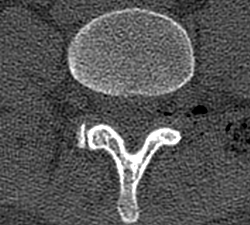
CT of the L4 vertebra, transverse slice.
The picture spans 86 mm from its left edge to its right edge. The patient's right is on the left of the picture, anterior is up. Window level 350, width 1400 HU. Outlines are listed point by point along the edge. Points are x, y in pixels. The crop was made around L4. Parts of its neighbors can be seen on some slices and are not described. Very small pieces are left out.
Of L4, the slice shows the vertebral body, both laminae and the spinous process.
The vertebral body of L4 is at outline 127,6 161,11 187,29 197,67 186,86 163,97 114,97 72,79 66,56 75,34 100,14.
The right lamina of L4 is at outline 100,122 116,127 123,136 125,146 132,154 131,176 118,176 106,153 89,147 87,127.
Left lamina of L4: outline 167,125 176,127 182,133 182,141 171,147 162,147 142,176 131,176 132,154 141,147 144,139 153,130.
Spinous process of L4: outline 118,176 141,176 136,191 140,216 135,223 124,223 118,212 117,202 121,195.